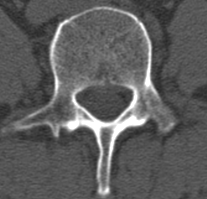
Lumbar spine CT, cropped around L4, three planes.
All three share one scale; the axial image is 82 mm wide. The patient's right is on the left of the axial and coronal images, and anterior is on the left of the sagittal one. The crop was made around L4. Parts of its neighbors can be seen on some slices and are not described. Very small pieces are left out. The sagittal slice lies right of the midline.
Image 1, axial, parts of L4: the vertebral body, both pedicles, both transverse processes, both laminae with the pars regions and the spinous process.
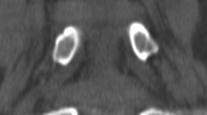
Image 2, coronal, parts of L4: both pedicles.
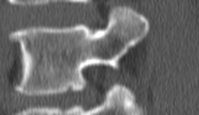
Image 3, sagittal, parts of L4: the vertebral body, the right pedicle, the right superior articular process and the right lamina and pars region.
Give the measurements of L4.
On image 1 the right pedicle is about 9 mm wide and the left pedicle about 10 mm. On image 1 the pedicles lie about 21 mm apart. Midline anteroposterior diameter of the bony canal: about 13 mm.